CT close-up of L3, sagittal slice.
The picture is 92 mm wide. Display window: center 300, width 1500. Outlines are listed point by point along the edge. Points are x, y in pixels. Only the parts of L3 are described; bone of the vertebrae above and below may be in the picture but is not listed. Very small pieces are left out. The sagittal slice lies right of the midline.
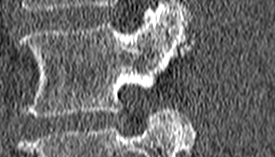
The slice cuts L3 through the vertebral body, the right pedicle, the right superior articular process and the right lamina and pars region.
Position of the vertebral body of L3: outline 104,23 119,31 113,60 123,109 116,115 21,115 32,98 36,67 18,39 36,30.
The right pedicle of L3 is at outline 119,31 134,33 136,39 136,84 119,86 114,72 113,56.
Position of the right superior articular process of L3: outline 158,0 177,0 190,10 194,43 186,55 170,57 138,34 144,11.
Right lamina and pars region of L3: outline 136,30 152,47 173,57 168,72 161,75 153,88 136,84.